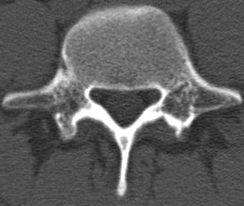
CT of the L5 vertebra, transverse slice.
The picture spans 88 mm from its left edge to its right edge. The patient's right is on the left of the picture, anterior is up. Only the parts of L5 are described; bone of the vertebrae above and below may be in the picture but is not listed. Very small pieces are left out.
Of L5, the slice shows the vertebral body, both pedicles, both transverse processes, the right superior articular process, both laminae with the pars regions and the spinous process.